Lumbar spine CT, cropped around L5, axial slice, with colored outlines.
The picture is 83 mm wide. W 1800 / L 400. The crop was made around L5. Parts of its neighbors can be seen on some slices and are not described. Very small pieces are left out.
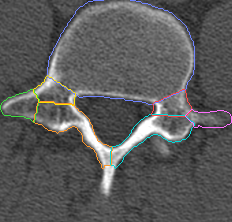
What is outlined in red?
The left pedicle of L5.
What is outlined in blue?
The vertebral body of L5.
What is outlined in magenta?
The left transverse process of L5.
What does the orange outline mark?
The right lamina and pars region of L5.
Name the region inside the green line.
The right transverse process of L5.
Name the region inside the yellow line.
The right pedicle of L5.
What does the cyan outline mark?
The left lamina and pars region of L5.